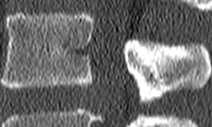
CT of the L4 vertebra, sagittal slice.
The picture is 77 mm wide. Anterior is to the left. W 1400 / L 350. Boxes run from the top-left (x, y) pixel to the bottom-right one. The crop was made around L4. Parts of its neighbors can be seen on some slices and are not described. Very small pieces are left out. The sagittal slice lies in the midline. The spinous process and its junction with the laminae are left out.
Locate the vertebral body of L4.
Box (0, 13) to (95, 90).
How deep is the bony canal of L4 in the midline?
Midline anteroposterior diameter of the bony canal: about 12 mm.